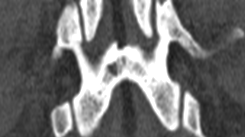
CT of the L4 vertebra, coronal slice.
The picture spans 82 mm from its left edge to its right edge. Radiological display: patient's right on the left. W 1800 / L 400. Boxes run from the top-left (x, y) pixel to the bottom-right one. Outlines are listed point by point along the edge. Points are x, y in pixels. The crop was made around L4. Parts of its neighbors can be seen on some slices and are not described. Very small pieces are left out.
Parts of L4 on this slice: the left transverse process, both superior articular processes, both laminae with the pars regions and both inferior articular processes.
Left transverse process of L4: box (226, 27) to (244, 41).
Position of the right superior articular process of L4: box (56, 3) to (83, 45).
Position of the left superior articular process of L4: box (155, 0) to (185, 44).
Right lamina and pars region of L4: outline 56,41 64,45 78,44 82,41 84,51 93,64 97,62 112,41 122,46 122,83 115,90 109,109 100,120 92,101 84,94 77,94 80,74 73,52 67,49 58,61 52,62 51,55.
Left lamina and pars region of L4, in 2 parts: box (122, 37) to (181, 112); box (177, 29) to (200, 59).
Right inferior articular process of L4: box (72, 93) to (101, 136).
Position of the left inferior articular process of L4: box (155, 88) to (183, 133).